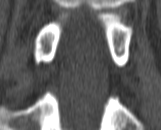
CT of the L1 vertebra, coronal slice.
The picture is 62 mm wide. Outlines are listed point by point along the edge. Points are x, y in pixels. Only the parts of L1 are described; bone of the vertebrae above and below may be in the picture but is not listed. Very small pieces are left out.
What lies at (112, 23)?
The vertebral body of L1.
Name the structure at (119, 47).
The left pedicle of L1.
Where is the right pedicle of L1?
Outline 49,22 60,24 62,28 60,42 53,61 49,64 37,64 34,59 35,38 39,30.
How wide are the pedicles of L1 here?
Widths on this slice: right pedicle about 10 mm, left pedicle about 9 mm.